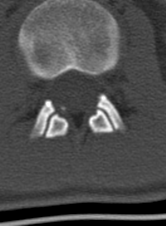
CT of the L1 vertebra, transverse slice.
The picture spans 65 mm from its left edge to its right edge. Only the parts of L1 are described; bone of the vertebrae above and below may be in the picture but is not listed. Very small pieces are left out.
- Of L1, the slice shows both laminae and both inferior articular processes.